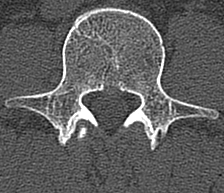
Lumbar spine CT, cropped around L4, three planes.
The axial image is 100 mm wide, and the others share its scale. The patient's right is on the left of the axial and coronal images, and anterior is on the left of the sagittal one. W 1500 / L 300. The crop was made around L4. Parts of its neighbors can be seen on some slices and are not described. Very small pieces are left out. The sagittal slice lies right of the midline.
Image 1, axial, parts of L4: the vertebral body, both pedicles, both transverse processes, both superior articular processes and both laminae with the pars regions.
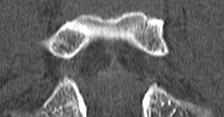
Image 2, coronal, parts of L4: the vertebral body and both pedicles.
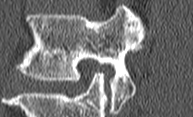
Image 3, sagittal, parts of L4: the vertebral body, the right pedicle, the right superior articular process, the right lamina and pars region and the right inferior articular process.
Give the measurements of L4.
Summary: On image 1 the right pedicle is about 13 mm wide and the left pedicle about 12 mm. The interpedicular distance on image 1 is about 24 mm.